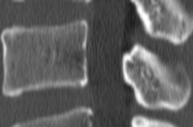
CT close-up of L4, sagittal slice.
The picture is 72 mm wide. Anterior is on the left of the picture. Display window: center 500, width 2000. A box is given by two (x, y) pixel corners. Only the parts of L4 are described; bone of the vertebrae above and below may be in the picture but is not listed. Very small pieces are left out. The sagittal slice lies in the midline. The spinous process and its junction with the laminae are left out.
- Parts of L4 on this slice: the vertebral body.
The vertebral body of L4 is at box (0, 18)-(91, 99).